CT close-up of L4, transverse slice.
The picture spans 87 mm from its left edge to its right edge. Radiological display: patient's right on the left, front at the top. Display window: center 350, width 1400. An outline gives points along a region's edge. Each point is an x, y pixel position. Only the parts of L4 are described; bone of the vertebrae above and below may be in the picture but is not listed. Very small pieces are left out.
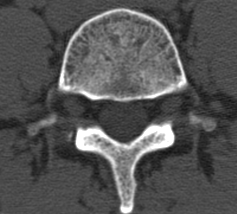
- The slice cuts L4 through the vertebral body, both pedicles, both laminae with the pars regions and the spinous process.
The vertebral body of L4 is at outline (114, 5) (145, 10) (171, 32) (192, 87) (185, 95) (114, 103) (57, 91) (68, 37) (85, 19).
Position of the right pedicle of L4: outline (57, 83) (57, 86) (58, 90) (64, 94) (55, 94) (54, 95) (52, 104) (50, 106) (57, 112) (57, 117) (48, 117) (47, 115) (50, 115) (51, 114) (49, 112) (49, 109) (47, 105) (47, 98) (45, 95) (48, 94) (47, 90) (48, 89) (52, 89) (56, 87).
Position of the left pedicle of L4: outline (190, 87) (195, 90) (200, 102) (197, 106) (193, 104) (185, 104) (190, 99) (190, 96) (185, 94).
Right lamina and pars region of L4: outline (90, 125) (104, 128) (108, 134) (121, 141) (123, 158) (108, 158) (106, 160) (108, 163) (95, 153) (77, 152) (74, 147) (75, 128).
Left lamina and pars region of L4: outline (165, 121) (172, 121) (176, 138) (171, 148) (152, 152) (142, 159) (123, 158) (123, 143) (133, 139) (148, 124).
The spinous process of L4 is at outline (107, 158) (141, 159) (136, 167) (135, 175) (140, 184) (134, 213) (118, 213) (118, 196) (115, 195) (113, 178).